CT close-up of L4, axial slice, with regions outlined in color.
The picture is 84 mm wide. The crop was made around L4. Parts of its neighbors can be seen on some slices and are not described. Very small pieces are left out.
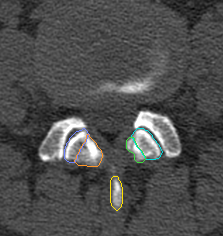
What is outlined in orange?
The right lamina of L4.
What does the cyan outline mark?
The left inferior articular process of L4.
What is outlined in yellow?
The spinous process of L4.
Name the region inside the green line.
The left lamina of L4.
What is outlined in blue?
The right inferior articular process of L4.